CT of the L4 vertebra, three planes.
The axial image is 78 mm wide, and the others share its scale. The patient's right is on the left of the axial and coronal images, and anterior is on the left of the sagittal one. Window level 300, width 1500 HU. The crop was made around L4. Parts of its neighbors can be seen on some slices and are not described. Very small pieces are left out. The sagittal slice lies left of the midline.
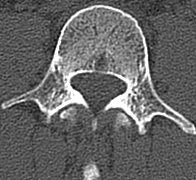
Image 1, axial, parts of L4: the vertebral body, both pedicles, both transverse processes, both superior articular processes and both laminae with the pars regions.
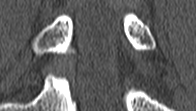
Image 2, coronal, parts of L4: both pedicles.
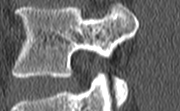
Image 3, sagittal, parts of L4: the vertebral body, the left pedicle, the left superior articular process, the left lamina and pars region and the left inferior articular process.
Summary: On image 1 the right pedicle is about 11 mm wide and the left pedicle about 10 mm. The interpedicular distance on image 1 is about 22 mm.